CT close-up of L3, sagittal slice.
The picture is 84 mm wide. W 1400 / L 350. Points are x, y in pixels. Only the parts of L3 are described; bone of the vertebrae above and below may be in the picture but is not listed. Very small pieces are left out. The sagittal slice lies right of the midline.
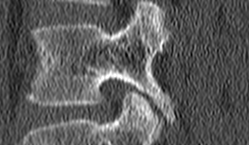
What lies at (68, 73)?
The vertebral body of L3.
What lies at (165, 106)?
The right inferior articular process of L3.
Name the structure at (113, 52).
The right pedicle of L3.
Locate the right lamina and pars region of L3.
(139, 65).
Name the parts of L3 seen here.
The vertebral body, the right pedicle, the right superior articular process, the right lamina and pars region and the right inferior articular process.